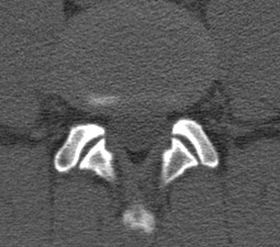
Lumbar spine CT, cropped around L4, transverse slice.
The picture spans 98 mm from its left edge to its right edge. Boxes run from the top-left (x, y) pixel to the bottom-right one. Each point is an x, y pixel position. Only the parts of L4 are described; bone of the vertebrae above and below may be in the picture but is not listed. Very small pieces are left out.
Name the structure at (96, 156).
The right inferior articular process of L4.
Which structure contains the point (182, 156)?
The left inferior articular process of L4.
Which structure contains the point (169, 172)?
The left lamina of L4.
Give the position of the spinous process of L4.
Box (122, 205) to (155, 233).
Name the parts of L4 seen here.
Both laminae, both inferior articular processes and the spinous process.